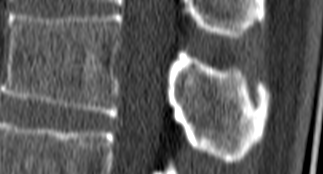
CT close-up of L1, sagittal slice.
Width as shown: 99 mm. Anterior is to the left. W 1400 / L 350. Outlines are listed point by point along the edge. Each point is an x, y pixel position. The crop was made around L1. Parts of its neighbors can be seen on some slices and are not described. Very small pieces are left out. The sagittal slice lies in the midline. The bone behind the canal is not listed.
Vertebral body of L1: outline (9, 12) (43, 18) (124, 12) (119, 117) (2, 94).
The slice cuts L1 through the vertebral body. Midline anteroposterior diameter of the bony canal: about 15 mm.